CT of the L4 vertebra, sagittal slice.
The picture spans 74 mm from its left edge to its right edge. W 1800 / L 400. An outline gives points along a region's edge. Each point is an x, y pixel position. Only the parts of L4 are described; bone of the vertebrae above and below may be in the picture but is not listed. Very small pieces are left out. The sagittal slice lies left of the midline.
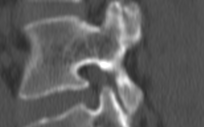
The slice cuts L4 through the vertebral body, the left pedicle, the left superior articular process, the left lamina and pars region and the left inferior articular process.
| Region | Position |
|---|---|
| vertebral body of L4 | outline (53, 15) (76, 15) (86, 22) (80, 72) (90, 87) (22, 101) (17, 92) (29, 46) (21, 25) |
| left pedicle of L4 | outline (86, 22) (101, 25) (103, 52) (100, 68) (95, 65) (84, 65) (83, 63) (81, 38) |
| left superior articular process of L4 | outline (110, 0) (123, 0) (132, 29) (140, 33) (140, 39) (132, 46) (113, 43) (104, 36) (101, 24) |
| left lamina and pars region of L4 | outline (102, 30) (108, 40) (129, 46) (124, 60) (124, 68) (132, 80) (143, 90) (142, 103) (140, 98) (135, 93) (117, 87) (114, 77) (100, 69) (103, 51) |
| left inferior articular process of L4 | outline (117, 87) (133, 91) (141, 99) (138, 112) (130, 120) (123, 115) |